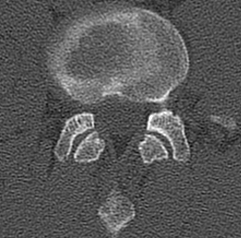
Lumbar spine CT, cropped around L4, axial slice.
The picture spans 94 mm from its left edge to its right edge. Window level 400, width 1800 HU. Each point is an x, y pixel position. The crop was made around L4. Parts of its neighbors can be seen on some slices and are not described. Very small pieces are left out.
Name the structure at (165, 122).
The left superior articular process of L4.
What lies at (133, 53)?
The vertebral body of L4.
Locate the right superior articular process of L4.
(79, 123).
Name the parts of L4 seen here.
The vertebral body and both superior articular processes.